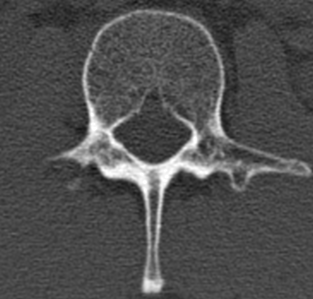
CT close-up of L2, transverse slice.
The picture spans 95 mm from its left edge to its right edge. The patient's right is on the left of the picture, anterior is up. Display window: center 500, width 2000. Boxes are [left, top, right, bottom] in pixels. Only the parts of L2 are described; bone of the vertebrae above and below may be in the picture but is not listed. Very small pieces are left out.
Position of the vertebral body of L2: box [80, 6, 226, 121].
Right pedicle of L2: box [80, 115, 127, 147].
The left pedicle of L2 is at box [178, 113, 238, 145].
Position of the right transverse process of L2: box [53, 147, 75, 159].
Position of the left transverse process of L2: box [238, 143, 312, 178].
The right lamina and pars region of L2 is at box [70, 142, 154, 192].
The left lamina and pars region of L2 is at box [154, 143, 254, 194].
Position of the spinous process of L2: box [140, 190, 166, 295].
The slice cuts L2 through the vertebral body, both pedicles, both transverse processes, both laminae with the pars regions and the spinous process. On this slice the right pedicle is about 9 mm wide and the left pedicle about 11 mm.